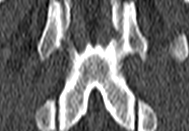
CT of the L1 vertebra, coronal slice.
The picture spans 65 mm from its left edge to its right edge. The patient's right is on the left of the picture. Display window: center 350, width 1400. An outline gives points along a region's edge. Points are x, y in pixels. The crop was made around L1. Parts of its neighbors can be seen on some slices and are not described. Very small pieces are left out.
Findings: Parts of L1 on this slice: the left transverse process, both superior articular processes, both laminae with the pars regions and both inferior articular processes.
Left transverse process of L1: outline (180, 34) (185, 35) (188, 45) (188, 57) (180, 62) (169, 54) (173, 41).
The right superior articular process of L1 is at outline (51, 0) (58, 0) (62, 4) (65, 22) (68, 20) (65, 35) (58, 43) (49, 43) (42, 39).
Position of the left superior articular process of L1: outline (125, 2) (135, 2) (141, 32) (137, 43) (121, 37) (122, 8).
The right lamina and pars region of L1 appears in 2 pieces: outline (41, 36) (50, 43) (57, 43) (62, 40) (61, 47) (47, 60) (40, 60) (37, 54) (37, 44); outline (88, 42) (93, 45) (93, 90) (88, 112) (78, 121) (69, 102) (60, 98) (60, 93) (70, 69) (71, 49) (80, 51).
Position of the left lamina and pars region of L1: outline (141, 33) (149, 43) (148, 57) (141, 60) (136, 54) (128, 55) (122, 62) (121, 71) (133, 95) (123, 101) (116, 121) (105, 109) (101, 94) (93, 89) (93, 45) (105, 46) (120, 37) (136, 43).
Right inferior articular process of L1: outline (59, 96) (69, 101) (79, 120) (66, 130) (57, 128).
Left inferior articular process of L1: outline (134, 94) (136, 97) (136, 120) (134, 130) (129, 130) (119, 126) (116, 120) (123, 100).